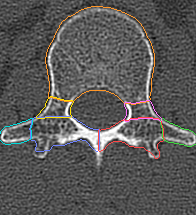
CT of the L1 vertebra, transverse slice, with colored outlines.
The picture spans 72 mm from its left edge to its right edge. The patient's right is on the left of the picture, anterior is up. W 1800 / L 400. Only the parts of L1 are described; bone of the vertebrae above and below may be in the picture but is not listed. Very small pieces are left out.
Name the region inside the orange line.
The vertebral body of L1.
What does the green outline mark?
The left transverse process of L1.
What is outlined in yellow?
The right pedicle of L1.
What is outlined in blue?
The right lamina and pars region of L1.
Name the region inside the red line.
The left lamina and pars region of L1.
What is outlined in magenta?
The left pedicle of L1.
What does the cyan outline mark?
The right transverse process of L1.